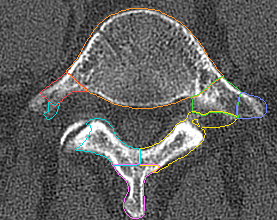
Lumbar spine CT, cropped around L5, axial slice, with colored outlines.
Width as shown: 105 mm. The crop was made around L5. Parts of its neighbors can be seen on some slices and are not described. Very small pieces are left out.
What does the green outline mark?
The left pedicle of L5.
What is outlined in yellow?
The left lamina and pars region of L5.
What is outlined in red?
The right pedicle of L5.
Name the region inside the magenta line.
The spinous process of L5.
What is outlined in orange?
The vertebral body of L5.
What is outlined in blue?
The left transverse process of L5.